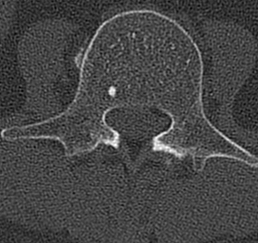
CT close-up of L3, three planes.
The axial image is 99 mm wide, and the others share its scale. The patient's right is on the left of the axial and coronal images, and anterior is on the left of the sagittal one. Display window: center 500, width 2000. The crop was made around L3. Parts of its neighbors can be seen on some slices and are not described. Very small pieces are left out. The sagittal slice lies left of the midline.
Image 1, axial, parts of L3: the vertebral body, both pedicles, both transverse processes and both laminae with the pars regions.
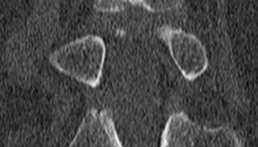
Image 2, coronal, parts of L3: the vertebral body, both pedicles and the right transverse process.
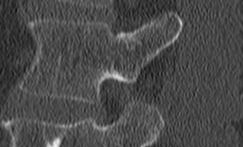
Image 3, sagittal, parts of L3: the vertebral body, the left pedicle, the left superior articular process and the left lamina and pars region.
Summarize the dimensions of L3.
Widths on image 1: right pedicle about 15 mm, left pedicle about 14 mm. The interpedicular distance on image 1 is about 24 mm.